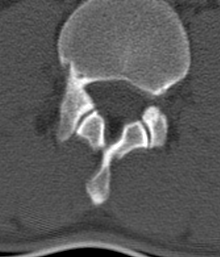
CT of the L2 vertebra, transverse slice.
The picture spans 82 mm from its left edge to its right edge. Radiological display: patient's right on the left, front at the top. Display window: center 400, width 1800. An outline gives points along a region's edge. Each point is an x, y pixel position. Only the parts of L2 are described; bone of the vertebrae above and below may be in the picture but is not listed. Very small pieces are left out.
Right lamina of L2: outline (105, 122) (105, 142) (108, 145) (110, 145) (109, 156) (102, 156) (101, 148) (93, 151) (84, 141).
Left lamina of L2: outline (123, 127) (131, 133) (137, 150) (123, 158) (109, 156) (110, 145) (120, 135).
Position of the right inferior articular process of L2: outline (92, 112) (99, 113) (104, 123) (84, 141) (76, 137) (77, 128) (83, 118).
Position of the left inferior articular process of L2: outline (131, 121) (139, 121) (145, 127) (150, 138) (149, 149) (137, 150) (135, 147) (131, 134) (125, 127).
The spinous process of L2 is at outline (102, 156) (114, 156) (112, 161) (112, 189) (108, 200) (95, 207) (85, 192) (85, 185) (99, 166).
Parts of L2 on this slice: both laminae, both inferior articular processes and the spinous process.